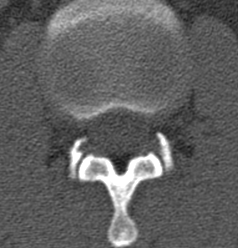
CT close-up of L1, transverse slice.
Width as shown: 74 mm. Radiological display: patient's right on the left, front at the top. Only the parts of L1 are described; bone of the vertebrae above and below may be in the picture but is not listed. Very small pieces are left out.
Findings: The slice cuts L1 through both laminae, both inferior articular processes and the spinous process.